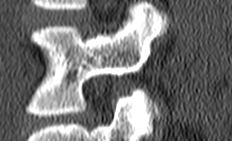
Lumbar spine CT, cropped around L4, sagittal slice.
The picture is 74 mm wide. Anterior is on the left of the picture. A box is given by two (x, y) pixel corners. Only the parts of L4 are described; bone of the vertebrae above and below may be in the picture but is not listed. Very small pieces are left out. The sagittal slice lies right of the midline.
Findings: The slice cuts L4 through the vertebral body, the right pedicle, the right superior articular process and the right lamina and pars region.
Position of the vertebral body of L4: box (27, 25)-(88, 117).
Right pedicle of L4: box (77, 31)-(119, 85).
Right superior articular process of L4: box (117, 1)-(167, 55).
The right lamina and pars region of L4 is at box (118, 32)-(150, 77).